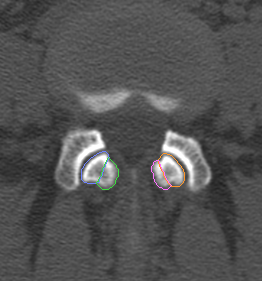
CT of the L4 vertebra, transverse slice, with regions outlined in color.
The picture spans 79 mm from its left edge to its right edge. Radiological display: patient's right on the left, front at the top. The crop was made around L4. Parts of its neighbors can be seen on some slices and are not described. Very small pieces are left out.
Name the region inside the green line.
The right lamina of L4.
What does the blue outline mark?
The right inferior articular process of L4.
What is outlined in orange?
The left inferior articular process of L4.
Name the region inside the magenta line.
The left lamina of L4.